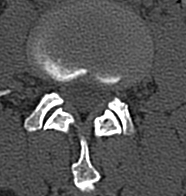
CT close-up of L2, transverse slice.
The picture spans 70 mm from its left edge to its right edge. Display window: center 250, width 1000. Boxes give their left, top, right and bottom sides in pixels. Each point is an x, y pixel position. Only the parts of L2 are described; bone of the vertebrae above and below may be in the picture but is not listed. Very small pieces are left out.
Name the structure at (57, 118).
The right inferior articular process of L2.
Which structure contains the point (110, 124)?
The left inferior articular process of L2.
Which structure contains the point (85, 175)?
The spinous process of L2.
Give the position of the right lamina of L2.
Box left=58, top=113, right=75, bottom=133.